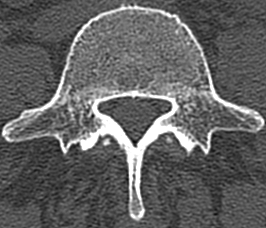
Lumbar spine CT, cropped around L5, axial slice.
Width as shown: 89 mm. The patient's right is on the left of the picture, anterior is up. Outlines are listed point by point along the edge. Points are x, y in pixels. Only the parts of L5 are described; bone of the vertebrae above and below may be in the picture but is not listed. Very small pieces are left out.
The slice cuts L5 through the vertebral body, both pedicles, both transverse processes, both superior articular processes, both laminae with the pars regions and the spinous process.
The vertebral body of L5 is at outline 115,4 183,13 213,77 169,101 103,103 59,78 82,23.
Right pedicle of L5: outline 60,78 99,100 101,121 53,120 52,99.
Left pedicle of L5: outline 210,78 216,94 216,120 171,120 168,100.
Position of the right transverse process of L5: outline 51,102 56,128 54,137 32,142 9,142 0,135 8,121 18,117 27,108 43,107.
Left transverse process of L5: outline 216,98 258,110 265,121 262,130 256,133 223,133 214,130.
The right superior articular process of L5 is at outline 102,115 110,115 107,134 98,139 87,152 82,151 81,138 97,121 102,119.
Left superior articular process of L5: outline 168,112 172,114 172,120 180,122 199,141 191,152 185,153 167,131.
The right lamina and pars region of L5 appears in 2 pieces: outline 54,120 97,121 81,139 80,144 62,154 54,139; outline 110,118 123,127 135,143 135,154 125,155 120,151 118,143 108,133.
Left lamina and pars region of L5, in 2 parts: outline 166,114 166,134 142,154 136,154 135,143 155,120; outline 177,120 216,120 216,132 210,143 210,151 206,154 201,152 199,142.
Position of the spinous process of L5: outline 135,153 144,153 140,179 148,215 142,221 130,218 126,197 127,155.